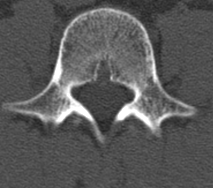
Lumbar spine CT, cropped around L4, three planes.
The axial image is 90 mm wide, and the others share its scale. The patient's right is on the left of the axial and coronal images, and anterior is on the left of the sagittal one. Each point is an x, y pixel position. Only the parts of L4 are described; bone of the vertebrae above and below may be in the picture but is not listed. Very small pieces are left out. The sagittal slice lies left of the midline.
Image 1, axial, parts of L4: vertebral body of L4 at (105, 42); right pedicle of L4 at (59, 86); left pedicle of L4 at (151, 88); right transverse process of L4 at (28, 107); left transverse process of L4 at (175, 107); left superior articular process of L4 at (154, 128); right lamina and pars region of L4 at (52, 110); left lamina and pars region of L4 at (154, 110); spinous process of L4 at (101, 138).
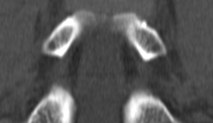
Image 2, coronal, parts of L4: vertebral body of L4 at (123, 21); right pedicle of L4 at (59, 41); left pedicle of L4 at (147, 42).
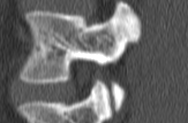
Image 3, sagittal, parts of L4: vertebral body of L4 at (55, 36); left pedicle of L4 at (88, 46); left superior articular process of L4 at (125, 26); left lamina and pars region of L4 at (110, 51); left inferior articular process of L4 at (118, 93).
Widths on image 1: right pedicle about 11 mm, left pedicle about 13 mm. The interpedicular distance on image 1 is about 26 mm.